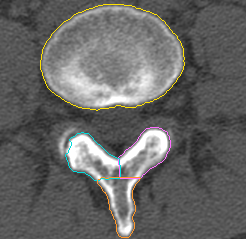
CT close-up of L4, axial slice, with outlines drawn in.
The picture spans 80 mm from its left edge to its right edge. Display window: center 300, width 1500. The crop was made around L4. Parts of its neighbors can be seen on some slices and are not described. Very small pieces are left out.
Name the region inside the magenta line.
The left lamina of L4.
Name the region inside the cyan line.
The right lamina of L4.
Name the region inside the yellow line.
The vertebral body of L4.
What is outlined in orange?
The spinous process of L4.